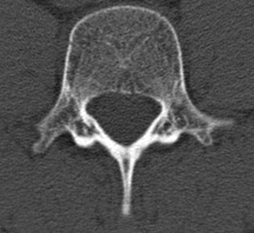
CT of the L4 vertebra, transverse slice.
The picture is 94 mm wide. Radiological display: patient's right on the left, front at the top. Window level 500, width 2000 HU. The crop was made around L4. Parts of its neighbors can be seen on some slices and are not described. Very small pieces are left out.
The slice cuts L4 through the vertebral body, both pedicles, the left transverse process, both laminae with the pars regions and the spinous process. On this slice the right pedicle is about 12 mm wide and the left pedicle about 12 mm.